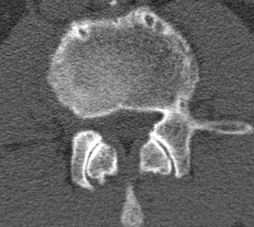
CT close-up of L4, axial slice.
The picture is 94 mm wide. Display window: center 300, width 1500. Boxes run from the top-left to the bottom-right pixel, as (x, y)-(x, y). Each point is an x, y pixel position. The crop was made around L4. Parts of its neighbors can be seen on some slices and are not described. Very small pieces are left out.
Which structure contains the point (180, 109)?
The left pedicle of L4.
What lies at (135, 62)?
The vertebral body of L4.
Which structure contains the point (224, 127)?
The left transverse process of L4.
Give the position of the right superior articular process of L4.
Box (70, 129)-(103, 189).
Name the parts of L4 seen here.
The vertebral body, the left pedicle, the left transverse process, both superior articular processes and the left lamina and pars region.